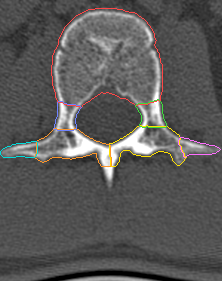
CT close-up of L2, transverse slice, with colored outlines.
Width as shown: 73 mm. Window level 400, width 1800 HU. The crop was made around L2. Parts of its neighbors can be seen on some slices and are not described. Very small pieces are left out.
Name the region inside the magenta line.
The left transverse process of L2.
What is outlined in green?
The left pedicle of L2.
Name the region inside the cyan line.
The right transverse process of L2.
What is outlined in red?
The vertebral body of L2.
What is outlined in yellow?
The left lamina and pars region of L2.
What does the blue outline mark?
The right pedicle of L2.
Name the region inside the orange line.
The right lamina and pars region of L2.